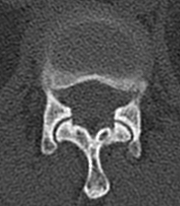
CT of the L1 vertebra, transverse slice.
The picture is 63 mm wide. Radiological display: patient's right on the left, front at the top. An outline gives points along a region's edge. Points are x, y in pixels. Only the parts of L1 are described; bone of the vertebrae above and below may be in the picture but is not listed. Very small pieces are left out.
The vertebral body of L1 appears in 2 pieces: outline 50,34 62,38 64,51 81,63 108,64 121,73 132,71 141,65 146,90 115,89 96,81 68,88 45,85 42,81 43,55; outline 88,11 111,16 114,20 114,25 87,19 84,21 82,19 83,12 86,14.
The right pedicle of L1 is at outline 49,85 60,88 55,91 59,103 47,105 45,88.
Right superior articular process of L1: outline 51,103 60,103 70,107 71,117 60,122 55,128 54,138 57,143 55,152 42,154 43,115.
Left superior articular process of L1: outline 127,106 137,111 141,116 141,155 139,157 129,153 131,130 124,123 114,119 115,109.
- Parts of L1 on this slice: the vertebral body, the right pedicle and both superior articular processes.